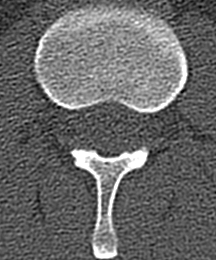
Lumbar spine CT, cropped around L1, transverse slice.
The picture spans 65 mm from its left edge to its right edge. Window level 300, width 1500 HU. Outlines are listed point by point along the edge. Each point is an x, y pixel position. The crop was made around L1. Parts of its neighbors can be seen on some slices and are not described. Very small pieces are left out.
Findings: The slice cuts L1 through the vertebral body, both laminae and the spinous process.
Position of the vertebral body of L1: outline 103,2 153,10 174,27 190,77 167,109 145,115 103,104 67,111 30,77 43,30 67,10.
Right lamina of L1: outline 76,148 91,149 107,157 106,185 96,184 87,172 74,166 71,151.
Left lamina of L1: outline 144,147 149,151 145,166 129,173 119,185 106,185 107,157.
Position of the spinous process of L1: outline 97,183 119,185 113,207 118,255 106,259 93,256 91,240 96,214.